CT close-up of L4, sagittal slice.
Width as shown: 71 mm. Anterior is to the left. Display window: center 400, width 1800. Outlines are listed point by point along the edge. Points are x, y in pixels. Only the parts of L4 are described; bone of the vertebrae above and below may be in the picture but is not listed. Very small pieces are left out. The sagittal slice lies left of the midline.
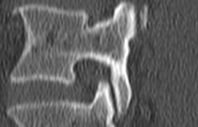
Of L4, the slice shows the vertebral body, the left pedicle, the left superior articular process, the left lamina and pars region and the left inferior articular process.
The vertebral body of L4 is at outline 20,5 88,11 90,24 80,44 81,60 75,67 73,86 42,80 10,83 9,72 26,38 20,17 13,15 13,8.
Left pedicle of L4: outline 94,21 105,21 101,63 79,58 83,34.
Position of the left superior articular process of L4: outline 119,1 137,6 138,34 130,45 116,41 108,24.
The left lamina and pars region of L4 is at outline 109,19 113,37 121,44 130,44 128,74 132,93 124,86 112,82 110,69 101,63 104,21.
Position of the left inferior articular process of L4: outline 112,82 125,86 133,93 129,108 119,117.